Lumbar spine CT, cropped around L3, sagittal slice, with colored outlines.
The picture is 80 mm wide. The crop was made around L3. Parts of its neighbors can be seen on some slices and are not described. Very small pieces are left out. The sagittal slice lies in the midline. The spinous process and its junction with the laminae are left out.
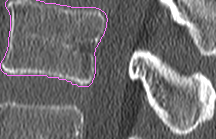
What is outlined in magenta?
The vertebral body of L3.